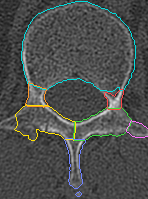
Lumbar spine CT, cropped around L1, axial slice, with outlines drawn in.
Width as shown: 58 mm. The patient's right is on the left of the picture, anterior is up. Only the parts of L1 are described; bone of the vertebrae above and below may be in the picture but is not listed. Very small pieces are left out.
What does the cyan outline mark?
The vertebral body of L1.
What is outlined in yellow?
The right lamina and pars region of L1.
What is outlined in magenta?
The left transverse process of L1.
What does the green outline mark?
The left lamina and pars region of L1.
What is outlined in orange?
The right pedicle of L1.
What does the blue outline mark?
The spinous process of L1.
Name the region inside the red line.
The left pedicle of L1.